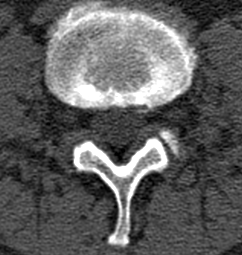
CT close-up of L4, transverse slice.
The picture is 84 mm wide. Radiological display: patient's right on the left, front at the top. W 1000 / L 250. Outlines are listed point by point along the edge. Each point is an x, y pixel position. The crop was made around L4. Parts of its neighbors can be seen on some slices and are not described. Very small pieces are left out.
Of L4, the slice shows the vertebral body, both laminae, the left inferior articular process and the spinous process.
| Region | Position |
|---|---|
| vertebral body of L4 | outline 84,0 178,18 198,56 191,87 150,111 81,110 60,102 43,78 47,33 65,10 |
| right lamina of L4 | outline 86,140 94,142 120,165 120,181 106,183 93,173 77,172 71,153 74,146 |
| left lamina of L4 | outline 153,138 160,146 166,168 161,173 150,173 141,180 120,181 120,165 125,164 147,139 |
| left inferior articular process of L4 | outline 153,138 158,139 164,145 164,147 167,151 167,155 169,157 169,164 167,166 167,167 165,163 163,160 163,158 161,155 161,153 160,152 160,147 |
| spinous process of L4 | outline 135,179 140,181 131,201 130,243 127,246 110,245 107,241 116,224 118,211 116,198 107,183 |